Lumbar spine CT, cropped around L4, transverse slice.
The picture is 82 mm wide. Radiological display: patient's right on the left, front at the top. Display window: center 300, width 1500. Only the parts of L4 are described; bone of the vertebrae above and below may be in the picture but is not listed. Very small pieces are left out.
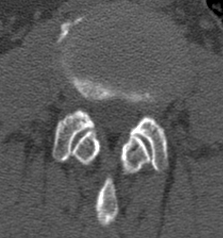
The slice cuts L4 through the vertebral body and both superior articular processes.